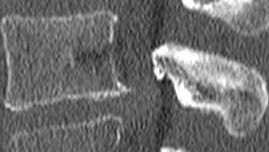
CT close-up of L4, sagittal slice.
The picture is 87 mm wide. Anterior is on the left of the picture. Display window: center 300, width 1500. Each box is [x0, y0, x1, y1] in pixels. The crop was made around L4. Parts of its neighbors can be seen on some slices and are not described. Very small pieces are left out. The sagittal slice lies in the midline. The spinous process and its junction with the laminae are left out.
Vertebral body of L4: box [0, 11, 130, 113].
- Of L4, the slice shows the vertebral body.